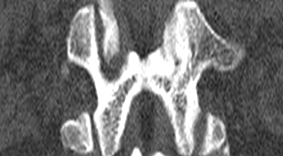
CT close-up of L4, coronal slice.
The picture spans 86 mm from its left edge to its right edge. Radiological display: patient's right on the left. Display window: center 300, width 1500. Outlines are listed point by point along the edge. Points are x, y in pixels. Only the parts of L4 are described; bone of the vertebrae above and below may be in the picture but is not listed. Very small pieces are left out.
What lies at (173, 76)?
The left lamina and pars region of L4.
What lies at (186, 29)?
The left superior articular process of L4.
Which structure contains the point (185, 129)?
The left inferior articular process of L4.
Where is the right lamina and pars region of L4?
Outline (129, 52) (140, 55) (142, 60) (142, 93) (132, 102) (121, 137) (104, 111) (95, 110) (95, 90) (89, 73) (71, 64) (67, 55) (73, 60) (101, 60) (103, 76) (116, 80).